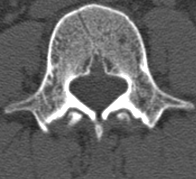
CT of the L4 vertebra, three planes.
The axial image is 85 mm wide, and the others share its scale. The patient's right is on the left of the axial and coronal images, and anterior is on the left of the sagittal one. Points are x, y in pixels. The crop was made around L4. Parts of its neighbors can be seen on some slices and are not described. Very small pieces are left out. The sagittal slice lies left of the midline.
Image 1, axial, parts of L4: vertebral body of L4 at (91, 33); right pedicle of L4 at (53, 84); left pedicle of L4 at (143, 83); right transverse process of L4 at (27, 104); left transverse process of L4 at (171, 101); right superior articular process of L4 at (59, 109); left superior articular process of L4 at (127, 102); right lamina and pars region of L4 at (44, 104); left lamina and pars region of L4 at (154, 107).
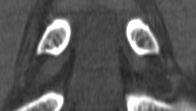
Image 2, coronal, parts of L4: right pedicle of L4 at (56, 37); left pedicle of L4 at (142, 40).
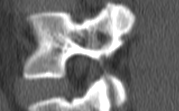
Image 3, sagittal, parts of L4: vertebral body of L4 at (49, 61); left pedicle of L4 at (82, 34); left superior articular process of L4 at (115, 19); left lamina and pars region of L4 at (103, 49); left inferior articular process of L4 at (119, 87).
On image 1 the right pedicle is about 12 mm wide and the left pedicle about 11 mm. The interpedicular distance on image 1 is about 25 mm.